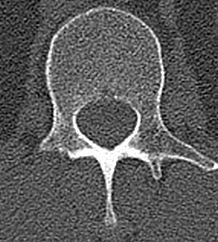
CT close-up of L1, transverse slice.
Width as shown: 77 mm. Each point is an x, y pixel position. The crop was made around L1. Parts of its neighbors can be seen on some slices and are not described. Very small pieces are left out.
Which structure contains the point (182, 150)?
The left transverse process of L1.
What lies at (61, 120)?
The right pedicle of L1.
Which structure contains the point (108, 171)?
The spinous process of L1.
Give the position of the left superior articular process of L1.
(156, 174).
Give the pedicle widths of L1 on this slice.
Widths on this slice: right pedicle about 9 mm, left pedicle about 9 mm.